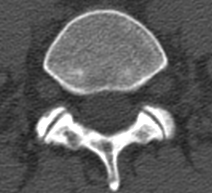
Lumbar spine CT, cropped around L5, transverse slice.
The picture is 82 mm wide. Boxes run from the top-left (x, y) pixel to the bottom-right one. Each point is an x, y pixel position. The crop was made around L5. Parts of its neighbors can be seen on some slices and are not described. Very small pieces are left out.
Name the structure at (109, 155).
The spinous process of L5.
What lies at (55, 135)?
The right inferior articular process of L5.
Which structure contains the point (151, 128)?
The left inferior articular process of L5.
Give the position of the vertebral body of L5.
Box (43, 9) to (169, 97).